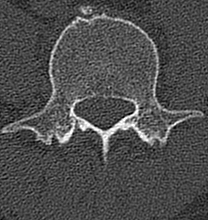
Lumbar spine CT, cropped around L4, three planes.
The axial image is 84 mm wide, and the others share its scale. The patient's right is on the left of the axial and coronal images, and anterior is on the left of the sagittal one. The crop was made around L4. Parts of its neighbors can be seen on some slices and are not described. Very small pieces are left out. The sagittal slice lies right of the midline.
Image 1, axial, parts of L4: the vertebral body, both pedicles, both transverse processes, both laminae with the pars regions and the spinous process.
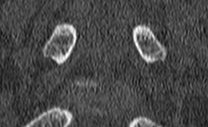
Image 2, coronal, parts of L4: the vertebral body and both pedicles.
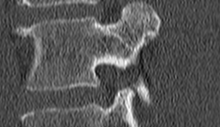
Image 3, sagittal, parts of L4: the vertebral body, the right pedicle, the right superior articular process, the right lamina and pars region and the right inferior articular process.
On image 1 the right pedicle is about 12 mm wide and the left pedicle about 11 mm. The interpedicular distance on image 1 is about 23 mm. The bony canal measures about 11 mm from front to back in the midline.